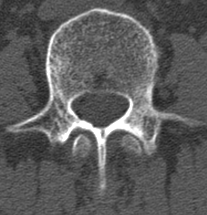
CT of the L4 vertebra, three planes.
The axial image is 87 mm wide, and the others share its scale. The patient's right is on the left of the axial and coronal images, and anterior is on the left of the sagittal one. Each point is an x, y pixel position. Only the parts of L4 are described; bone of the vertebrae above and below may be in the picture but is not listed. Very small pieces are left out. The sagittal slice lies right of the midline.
Image 1, axial, parts of L4: vertebral body of L4 at (99, 51); right pedicle of L4 at (58, 103); left pedicle of L4 at (140, 102); right transverse process of L4 at (35, 124); left transverse process of L4 at (163, 116); right superior articular process of L4 at (58, 140); left superior articular process of L4 at (138, 130); right lamina and pars region of L4 at (56, 126); left lamina and pars region of L4 at (152, 123); spinous process of L4 at (101, 148).
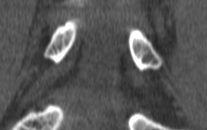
Image 2, coronal, parts of L4: right pedicle of L4 at (63, 38); left pedicle of L4 at (143, 54).
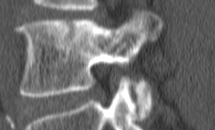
Image 3, sagittal, parts of L4: vertebral body of L4 at (57, 51); right pedicle of L4 at (102, 46); right superior articular process of L4 at (140, 26); right lamina and pars region of L4 at (126, 53); right inferior articular process of L4 at (143, 92).
On image 1 the right pedicle is about 11 mm wide and the left pedicle about 11 mm. On image 1 the pedicles lie about 22 mm apart. Midline anteroposterior diameter of the bony canal: about 13 mm.